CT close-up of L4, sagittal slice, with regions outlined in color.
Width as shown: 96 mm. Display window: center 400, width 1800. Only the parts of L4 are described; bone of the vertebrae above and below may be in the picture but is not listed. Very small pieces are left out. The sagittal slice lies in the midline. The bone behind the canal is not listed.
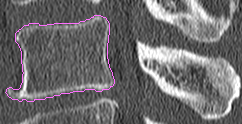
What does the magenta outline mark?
The vertebral body of L4.